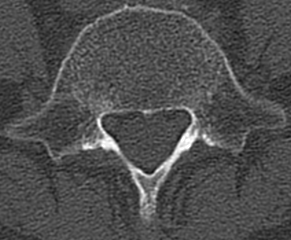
CT of the L5 vertebra, axial slice.
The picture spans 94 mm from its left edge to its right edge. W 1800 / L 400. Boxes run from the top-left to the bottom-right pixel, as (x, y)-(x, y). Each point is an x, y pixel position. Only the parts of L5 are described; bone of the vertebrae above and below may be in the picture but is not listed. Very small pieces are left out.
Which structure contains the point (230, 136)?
The left lamina and pars region of L5.
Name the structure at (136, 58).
The vertebral body of L5.
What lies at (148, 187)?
The spinous process of L5.
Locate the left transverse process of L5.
Box (247, 94)-(287, 129).